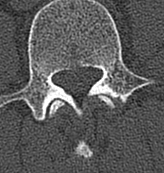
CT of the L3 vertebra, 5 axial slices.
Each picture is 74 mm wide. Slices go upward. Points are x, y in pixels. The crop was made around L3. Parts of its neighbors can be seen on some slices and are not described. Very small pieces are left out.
Image 1, axial, parts of L3: right inferior articular process of L3 at (55, 106); left inferior articular process of L3 at (105, 99); spinous process of L3 at (82, 149).
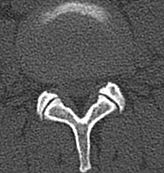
Image 2, axial, parts of L3: right lamina of L3 at (66, 115); left lamina of L3 at (95, 113); right inferior articular process of L3 at (51, 110); left inferior articular process of L3 at (109, 106); spinous process of L3 at (82, 134).
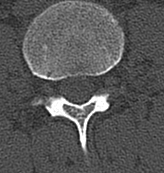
Image 3, axial, parts of L3: vertebral body of L3 at (71, 38); right lamina of L3 at (56, 106); left lamina of L3 at (98, 103); spinous process of L3 at (81, 126).
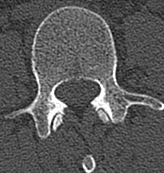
Image 4, axial, parts of L3: vertebral body of L3 at (71, 43); right pedicle of L3 at (44, 91); left pedicle of L3 at (110, 84); right transverse process of L3 at (27, 110); left transverse process of L3 at (135, 99); right superior articular process of L3 at (42, 121); left superior articular process of L3 at (114, 110); right lamina and pars region of L3 at (37, 103); left lamina and pars region of L3 at (119, 96).
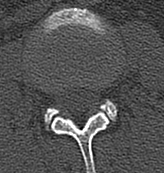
Image 5, axial, parts of L3: vertebral body of L3 at (83, 18); right superior articular process of L3 at (49, 112); left superior articular process of L3 at (109, 107).
Summary: On image 4 the right pedicle is about 7 mm wide and the left pedicle about 9 mm. The interpedicular distance on image 4 is about 19 mm. The bony canal measures about 13 mm from front to back in the midline. The body is about 39 mm wide and 32 mm deep at mid-height.